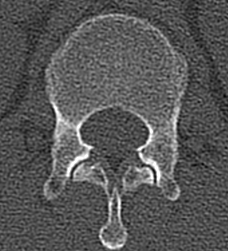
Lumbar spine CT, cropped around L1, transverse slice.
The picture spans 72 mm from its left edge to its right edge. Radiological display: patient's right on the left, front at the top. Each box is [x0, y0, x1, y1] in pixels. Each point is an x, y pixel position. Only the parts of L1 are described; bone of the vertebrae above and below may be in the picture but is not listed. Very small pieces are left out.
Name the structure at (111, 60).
The vertebral body of L1.
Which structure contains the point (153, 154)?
The left superior articular process of L1.
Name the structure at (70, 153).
The right superior articular process of L1.
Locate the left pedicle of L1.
Box [147, 126, 179, 140].